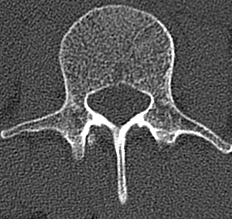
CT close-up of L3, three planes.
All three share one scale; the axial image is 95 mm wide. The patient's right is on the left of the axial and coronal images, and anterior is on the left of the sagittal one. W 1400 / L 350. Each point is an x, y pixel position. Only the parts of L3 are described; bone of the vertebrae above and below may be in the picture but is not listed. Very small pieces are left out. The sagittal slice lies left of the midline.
Image 1, axial, parts of L3: vertebral body of L3 at (110, 45); right pedicle of L3 at (74, 102); left pedicle of L3 at (164, 100); right transverse process of L3 at (49, 122); left transverse process of L3 at (189, 126); right superior articular process of L3 at (77, 141); right lamina and pars region of L3 at (69, 124); left lamina and pars region of L3 at (163, 126); spinous process of L3 at (119, 145).
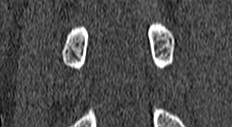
Image 2, coronal, parts of L3: right pedicle of L3 at (74, 53); left pedicle of L3 at (161, 39).
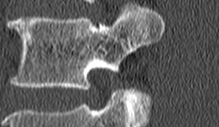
Image 3, sagittal, parts of L3: vertebral body of L3 at (55, 52); left pedicle of L3 at (101, 50); left superior articular process of L3 at (143, 22); left lamina and pars region of L3 at (122, 43).
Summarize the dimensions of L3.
Summary: On image 1 the right pedicle is about 10 mm wide and the left pedicle about 10 mm. On image 1 the pedicles lie about 25 mm apart. Midline anteroposterior diameter of the bony canal: about 15 mm.